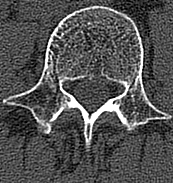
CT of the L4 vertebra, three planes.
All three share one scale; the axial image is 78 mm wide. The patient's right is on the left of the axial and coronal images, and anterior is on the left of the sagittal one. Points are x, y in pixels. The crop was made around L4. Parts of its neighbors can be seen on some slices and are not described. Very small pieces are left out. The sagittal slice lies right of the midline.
Image 1, axial, parts of L4: vertebral body of L4 at (96, 41); right pedicle of L4 at (47, 83); left pedicle of L4 at (134, 90); right transverse process of L4 at (24, 100); left transverse process of L4 at (151, 112); right superior articular process of L4 at (45, 121); left superior articular process of L4 at (130, 123); right lamina and pars region of L4 at (43, 101); left lamina and pars region of L4 at (122, 108); spinous process of L4 at (87, 126).
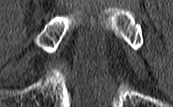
Image 2, coronal, parts of L4: vertebral body of L4 at (122, 22); right pedicle of L4 at (49, 39); left pedicle of L4 at (134, 39).
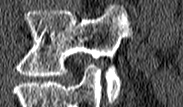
Image 3, sagittal, parts of L4: vertebral body of L4 at (52, 33); right pedicle of L4 at (83, 44); right superior articular process of L4 at (115, 22); right lamina and pars region of L4 at (102, 46); right inferior articular process of L4 at (114, 83).
On image 1 the right pedicle is about 11 mm wide and the left pedicle about 9 mm. On image 1 the pedicles lie about 27 mm apart. The bony canal measures about 15 mm from front to back in the midline.